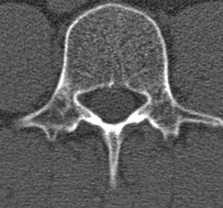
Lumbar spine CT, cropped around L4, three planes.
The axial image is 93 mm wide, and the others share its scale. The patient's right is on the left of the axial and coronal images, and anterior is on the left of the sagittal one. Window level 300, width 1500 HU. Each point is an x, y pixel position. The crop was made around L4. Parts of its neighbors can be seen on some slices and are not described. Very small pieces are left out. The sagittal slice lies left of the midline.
Image 1, axial, parts of L4: vertebral body of L4 at (110, 45); right pedicle of L4 at (63, 97); left pedicle of L4 at (160, 96); right transverse process of L4 at (34, 119); left transverse process of L4 at (187, 115); right lamina and pars region of L4 at (55, 121); left lamina and pars region of L4 at (167, 120); spinous process of L4 at (114, 148).
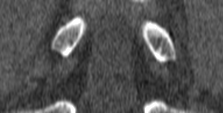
Image 2, coronal, parts of L4: right pedicle of L4 at (68, 36); left pedicle of L4 at (160, 44).
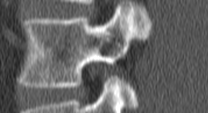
Image 3, sagittal, parts of L4: vertebral body of L4 at (54, 58); left pedicle of L4 at (96, 43); left superior articular process of L4 at (130, 21); left lamina and pars region of L4 at (117, 48); left inferior articular process of L4 at (132, 99).
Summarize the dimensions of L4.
On image 1 the right pedicle is about 11 mm wide and the left pedicle about 11 mm. The interpedicular distance on image 1 is about 27 mm. Midline anteroposterior diameter of the bony canal: about 15 mm.